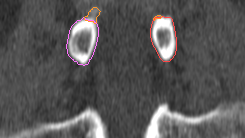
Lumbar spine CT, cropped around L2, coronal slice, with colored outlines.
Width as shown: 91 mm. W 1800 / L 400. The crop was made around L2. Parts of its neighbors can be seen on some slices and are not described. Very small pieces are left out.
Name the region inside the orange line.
The vertebral body of L2.
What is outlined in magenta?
The right pedicle of L2.
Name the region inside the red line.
The left pedicle of L2.